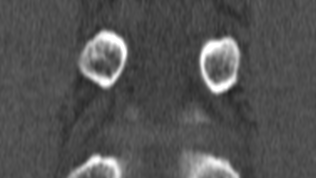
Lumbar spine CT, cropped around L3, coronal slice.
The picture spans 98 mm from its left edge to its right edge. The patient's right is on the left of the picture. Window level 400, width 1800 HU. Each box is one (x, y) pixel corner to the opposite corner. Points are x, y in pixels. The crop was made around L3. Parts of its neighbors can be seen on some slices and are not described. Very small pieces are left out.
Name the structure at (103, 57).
The right pedicle of L3.
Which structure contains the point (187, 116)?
The vertebral body of L3.
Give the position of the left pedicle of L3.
Box (197, 35) to (242, 95).
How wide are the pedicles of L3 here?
On this slice the right pedicle is about 15 mm wide and the left pedicle about 14 mm.